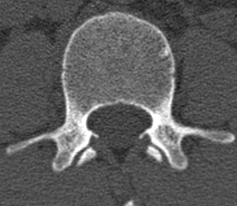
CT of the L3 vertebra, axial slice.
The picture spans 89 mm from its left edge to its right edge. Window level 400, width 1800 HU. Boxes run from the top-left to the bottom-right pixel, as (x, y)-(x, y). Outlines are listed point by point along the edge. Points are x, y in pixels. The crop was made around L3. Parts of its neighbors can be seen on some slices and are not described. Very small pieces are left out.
Findings: Parts of L3 on this slice: the vertebral body, both pedicles, both transverse processes, both superior articular processes and both laminae with the pars regions. The interpedicular distance on this slice is about 24 mm.
Vertebral body of L3: box (60, 10)-(177, 113).
Position of the right pedicle of L3: box (63, 108)-(91, 125).
Position of the left pedicle of L3: box (148, 106)-(175, 123).
Right transverse process of L3: outline (48, 131) (54, 131) (53, 139) (43, 140) (24, 151) (13, 154) (5, 153) (5, 148) (16, 141).
Left transverse process of L3: box (187, 127)-(235, 144).
Position of the right superior articular process of L3: box (51, 127)-(93, 173).
Position of the left superior articular process of L3: box (149, 127)-(188, 170).
Position of the right lamina and pars region of L3: outline (63, 124) (88, 124) (88, 128) (85, 127) (75, 131) (71, 136) (62, 140) (58, 145) (52, 139) (54, 137) (54, 131) (57, 127) (60, 127).
Left lamina and pars region of L3: outline (153, 122) (154, 123) (179, 122) (184, 124) (190, 134) (183, 139) (182, 144) (174, 136) (156, 127) (154, 127) (149, 132) (150, 139) (147, 135) (139, 139) (139, 135).